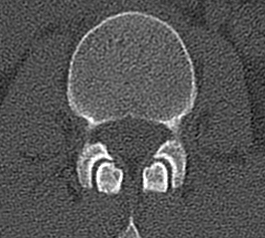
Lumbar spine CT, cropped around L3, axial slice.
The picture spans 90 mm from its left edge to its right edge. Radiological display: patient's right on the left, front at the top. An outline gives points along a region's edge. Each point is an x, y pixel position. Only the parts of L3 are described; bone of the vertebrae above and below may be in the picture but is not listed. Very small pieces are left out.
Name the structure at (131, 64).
The vertebral body of L3.
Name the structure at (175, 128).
The left pedicle of L3.
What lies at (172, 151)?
The left superior articular process of L3.
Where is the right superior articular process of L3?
Outline 87,141 103,143 112,158 96,164 93,172 93,187 90,190 79,186 75,173 77,154.
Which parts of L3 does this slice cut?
The vertebral body, the left pedicle and both superior articular processes.